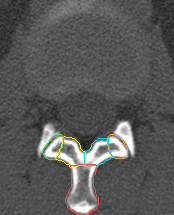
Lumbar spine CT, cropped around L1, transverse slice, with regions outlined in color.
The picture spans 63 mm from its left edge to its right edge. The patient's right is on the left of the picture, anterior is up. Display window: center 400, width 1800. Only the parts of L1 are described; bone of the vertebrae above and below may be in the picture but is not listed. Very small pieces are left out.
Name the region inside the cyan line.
The left lamina of L1.
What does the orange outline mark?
The left inferior articular process of L1.
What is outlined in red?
The spinous process of L1.
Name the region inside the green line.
The right inferior articular process of L1.
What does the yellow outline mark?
The right lamina of L1.